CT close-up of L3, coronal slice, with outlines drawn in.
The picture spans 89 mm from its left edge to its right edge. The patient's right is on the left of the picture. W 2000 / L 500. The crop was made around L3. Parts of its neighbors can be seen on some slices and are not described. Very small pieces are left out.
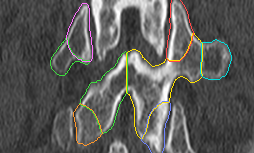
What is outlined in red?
The left superior articular process of L3.
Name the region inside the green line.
The right lamina and pars region of L3.
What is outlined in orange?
The right inferior articular process of L3.
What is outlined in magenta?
The right superior articular process of L3.
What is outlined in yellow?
The left lamina and pars region of L3.
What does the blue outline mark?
The left inferior articular process of L3.
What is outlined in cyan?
The left transverse process of L3.